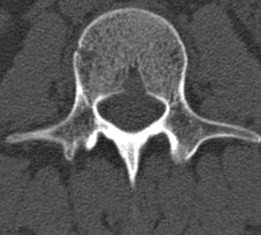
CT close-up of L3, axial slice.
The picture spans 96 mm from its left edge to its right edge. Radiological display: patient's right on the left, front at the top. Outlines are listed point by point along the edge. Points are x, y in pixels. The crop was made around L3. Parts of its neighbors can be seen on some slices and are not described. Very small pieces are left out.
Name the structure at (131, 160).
The spinous process of L3.
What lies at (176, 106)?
The left pedicle of L3.
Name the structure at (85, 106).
The right pedicle of L3.
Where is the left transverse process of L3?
Outline (201, 117) (255, 129) (260, 134) (260, 142) (245, 143) (236, 139) (226, 138) (205, 140) (201, 135) (198, 121).
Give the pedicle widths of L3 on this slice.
Widths on this slice: right pedicle about 9 mm, left pedicle about 9 mm.